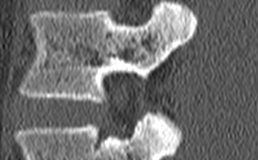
CT of the L3 vertebra, sagittal slice.
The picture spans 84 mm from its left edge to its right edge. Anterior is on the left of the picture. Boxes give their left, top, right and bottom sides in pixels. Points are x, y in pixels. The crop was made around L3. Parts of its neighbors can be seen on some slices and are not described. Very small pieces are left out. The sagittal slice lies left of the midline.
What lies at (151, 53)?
The left lamina and pars region of L3.
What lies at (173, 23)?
The left superior articular process of L3.
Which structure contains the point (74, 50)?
The vertebral body of L3.
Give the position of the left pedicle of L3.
Box left=114, top=24, right=138, bottom=73.